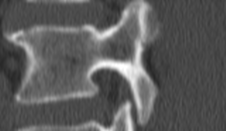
CT close-up of L4, sagittal slice.
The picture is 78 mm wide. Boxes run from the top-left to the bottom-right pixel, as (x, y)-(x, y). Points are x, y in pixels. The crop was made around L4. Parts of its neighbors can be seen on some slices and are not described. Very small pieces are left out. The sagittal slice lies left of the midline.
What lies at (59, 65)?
The vertebral body of L4.
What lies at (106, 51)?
The left pedicle of L4.
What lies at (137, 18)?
The left superior articular process of L4.
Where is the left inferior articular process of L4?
Box (132, 94)-(155, 126).
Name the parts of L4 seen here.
The vertebral body, the left pedicle, the left superior articular process, the left lamina and pars region and the left inferior articular process.